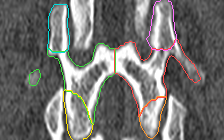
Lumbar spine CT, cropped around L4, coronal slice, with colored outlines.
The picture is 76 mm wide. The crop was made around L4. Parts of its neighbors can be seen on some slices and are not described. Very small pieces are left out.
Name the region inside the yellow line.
The right inferior articular process of L4.
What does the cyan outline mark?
The right superior articular process of L4.
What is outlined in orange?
The left inferior articular process of L4.
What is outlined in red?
The left lamina and pars region of L4.
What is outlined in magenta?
The left superior articular process of L4.